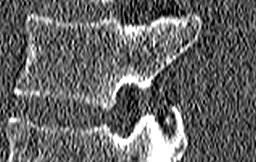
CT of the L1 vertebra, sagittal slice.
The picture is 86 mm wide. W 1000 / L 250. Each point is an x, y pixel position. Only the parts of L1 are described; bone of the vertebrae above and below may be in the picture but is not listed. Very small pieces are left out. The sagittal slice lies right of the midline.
Of L1, the slice shows the vertebral body, the right pedicle, the right superior articular process, the right lamina and pars region and the right inferior articular process.
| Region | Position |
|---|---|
| vertebral body of L1 | (65, 60) |
| right pedicle of L1 | (127, 72) |
| right superior articular process of L1 | (174, 33) |
| right lamina and pars region of L1 | (152, 60) |
| right inferior articular process of L1 | (171, 122) |